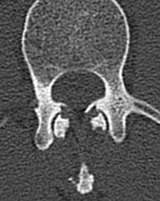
CT of the L1 vertebra, 5 transverse slices.
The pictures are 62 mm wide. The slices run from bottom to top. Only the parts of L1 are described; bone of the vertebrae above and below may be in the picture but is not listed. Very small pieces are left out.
Image 1, axial, parts of L1: both inferior articular processes and the spinous process.
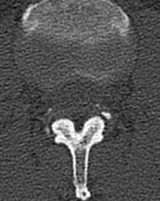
Image 2, axial, parts of L1: both laminae, the left inferior articular process and the spinous process.
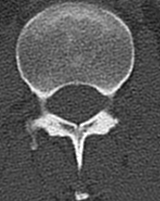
Image 3, axial, parts of L1: the vertebral body, both laminae and the spinous process.
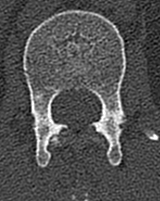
Image 4, axial, parts of L1: the vertebral body, both pedicles, the left transverse process, both superior articular processes and both laminae with the pars regions.
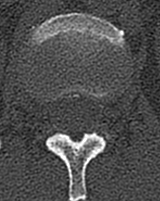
Image 5, axial, parts of L1: the vertebral body.
- The body is about 40 mm wide and 29 mm deep at mid-height.